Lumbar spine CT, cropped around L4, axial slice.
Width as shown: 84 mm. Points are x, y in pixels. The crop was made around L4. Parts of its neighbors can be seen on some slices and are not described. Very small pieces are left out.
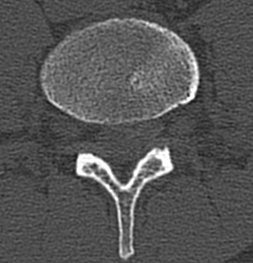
Parts of L4 on this slice: the vertebral body, both laminae and the spinous process.
Position of the vertebral body of L4: (117, 71).
The right lamina of L4 is at (87, 165).
The left lamina of L4 is at (158, 162).
Position of the spinous process of L4: (125, 204).